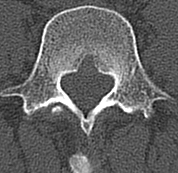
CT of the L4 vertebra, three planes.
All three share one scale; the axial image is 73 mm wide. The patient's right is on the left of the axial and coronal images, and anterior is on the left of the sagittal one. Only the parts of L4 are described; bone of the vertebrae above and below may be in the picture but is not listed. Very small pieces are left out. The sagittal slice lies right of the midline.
Image 1, axial, parts of L4: the vertebral body, both pedicles, both transverse processes, the right superior articular process, both laminae with the pars regions and the spinous process.
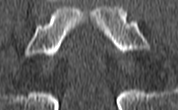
Image 2, coronal, parts of L4: the vertebral body and both pedicles.
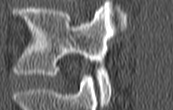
Image 3, sagittal, parts of L4: the vertebral body, the right pedicle, the right superior articular process, the right lamina and pars region and the right inferior articular process.
Summary: Widths on image 1: right pedicle about 13 mm, left pedicle about 14 mm. On image 1 the pedicles lie about 22 mm apart.